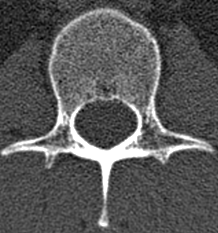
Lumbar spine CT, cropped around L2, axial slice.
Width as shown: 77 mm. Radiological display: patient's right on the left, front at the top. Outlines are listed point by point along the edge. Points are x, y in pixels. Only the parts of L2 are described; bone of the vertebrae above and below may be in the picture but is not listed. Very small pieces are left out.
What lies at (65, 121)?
The right pedicle of L2.
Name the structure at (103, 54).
The vertebral body of L2.
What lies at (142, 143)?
The left lamina and pars region of L2.
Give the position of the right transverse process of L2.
Outline 41,136 41,150 38,153 22,151 8,157 2,157 0,154 4,147 18,140 33,139.
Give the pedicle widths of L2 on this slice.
On this slice the right pedicle is about 7 mm wide and the left pedicle about 8 mm.